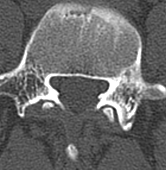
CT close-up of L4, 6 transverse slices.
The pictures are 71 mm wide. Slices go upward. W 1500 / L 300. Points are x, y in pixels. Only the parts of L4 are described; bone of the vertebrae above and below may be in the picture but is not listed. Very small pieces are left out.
Image 1, axial, parts of L4: right inferior articular process of L4 at (48, 105); left inferior articular process of L4 at (107, 111); spinous process of L4 at (72, 152).
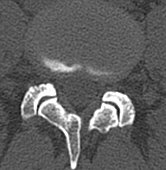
Image 2, axial, parts of L4: right lamina of L4 at (64, 121); left lamina of L4 at (97, 121); right inferior articular process of L4 at (47, 107); left inferior articular process of L4 at (110, 112); spinous process of L4 at (72, 138).
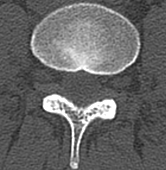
Image 3, axial, parts of L4: vertebral body of L4 at (83, 36); right lamina of L4 at (54, 103); left lamina of L4 at (106, 109); spinous process of L4 at (77, 133).
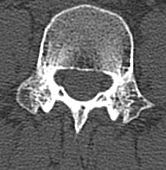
Image 4, axial, parts of L4: vertebral body of L4 at (85, 37); right pedicle of L4 at (43, 78); left pedicle of L4 at (124, 83); right transverse process of L4 at (20, 91); left transverse process of L4 at (142, 104); right lamina and pars region of L4 at (32, 100); left lamina and pars region of L4 at (117, 104); spinous process of L4 at (78, 126).
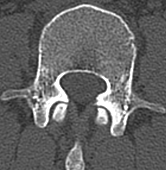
Image 5, axial, parts of L4: vertebral body of L4 at (86, 38); right pedicle of L4 at (44, 79); left pedicle of L4 at (122, 85); right transverse process of L4 at (24, 93); left transverse process of L4 at (139, 103); right superior articular process of L4 at (41, 106); left superior articular process of L4 at (119, 112); right lamina and pars region of L4 at (36, 92); left lamina and pars region of L4 at (127, 99).
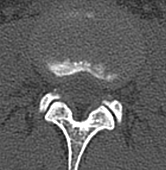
Image 6, axial, parts of L4: vertebral body of L4 at (65, 68); right superior articular process of L4 at (45, 101); left superior articular process of L4 at (115, 106).
On image 5 the right pedicle is about 12 mm wide and the left pedicle about 11 mm. The interpedicular distance on image 5 is about 19 mm. The bony canal measures about 13 mm from front to back in the midline. The vertebral body measures about 41 mm across at its waist and 30 mm from front to back.